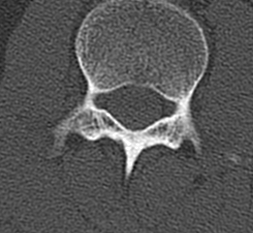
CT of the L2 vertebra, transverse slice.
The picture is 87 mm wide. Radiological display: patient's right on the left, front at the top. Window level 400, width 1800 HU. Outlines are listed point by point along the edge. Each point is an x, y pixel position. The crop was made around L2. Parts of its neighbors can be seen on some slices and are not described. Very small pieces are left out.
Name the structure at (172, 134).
The left lamina and pars region of L2.
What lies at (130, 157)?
The spinous process of L2.
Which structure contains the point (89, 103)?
The right pedicle of L2.
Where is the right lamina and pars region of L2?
Outline (76, 111) (112, 114) (132, 130) (130, 151) (125, 151) (120, 143) (109, 138) (89, 142) (77, 134) (71, 134) (58, 156) (50, 157) (48, 152) (53, 143) (54, 126).
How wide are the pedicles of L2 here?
Widths on this slice: right pedicle about 4 mm, left pedicle about 7 mm.